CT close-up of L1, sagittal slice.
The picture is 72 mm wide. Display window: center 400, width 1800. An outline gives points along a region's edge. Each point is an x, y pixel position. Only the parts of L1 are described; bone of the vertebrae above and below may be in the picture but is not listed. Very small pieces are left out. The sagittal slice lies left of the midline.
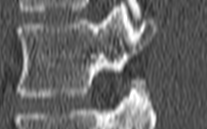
Vertebral body of L1: outline 72,20 91,20 89,55 95,76 89,93 85,97 19,97 20,24 70,24.
Position of the left pedicle of L1: outline 103,20 108,27 110,68 95,73 89,56 89,33 91,23.
Left superior articular process of L1: outline 121,2 125,2 135,23 137,23 139,19 142,21 157,21 157,33 142,50 138,50 133,41 127,41 126,37 119,37 112,32 108,16 112,8 117,7.
Left lamina and pars region of L1, in 2 parts: outline 107,18 113,32 120,37 127,37 128,41 134,41 134,44 138,46 139,53 129,61 122,72 110,71; outline 134,80 144,80 147,93 140,93 138,89 133,89.
Left inferior articular process of L1: outline 137,89 141,93 148,92 150,99 150,108 148,110 143,109 137,95.
Findings: Of L1, the slice shows the vertebral body, the left pedicle, the left superior articular process, the left lamina and pars region and the left inferior articular process.